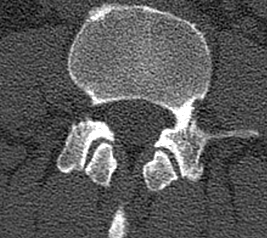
Lumbar spine CT, cropped around L4, transverse slice.
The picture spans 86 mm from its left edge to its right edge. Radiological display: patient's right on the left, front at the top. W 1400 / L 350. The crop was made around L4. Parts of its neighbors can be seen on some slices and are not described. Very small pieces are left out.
Of L4, the slice shows the vertebral body, the left pedicle, the left transverse process and both superior articular processes. On this slice the left pedicle is about 6 mm wide.